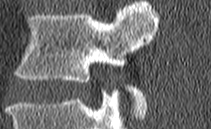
CT close-up of L3, sagittal slice.
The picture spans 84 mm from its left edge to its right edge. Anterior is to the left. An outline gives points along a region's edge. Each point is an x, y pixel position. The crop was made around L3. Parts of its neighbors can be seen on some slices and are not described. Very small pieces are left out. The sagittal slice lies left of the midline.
Of L3, the slice shows the vertebral body, the left pedicle, the left superior articular process, the left lamina and pars region and the left inferior articular process.
Vertebral body of L3: outline 72,13 97,20 89,84 16,78 13,73 29,42 27,18.
The left pedicle of L3 is at outline 97,21 108,22 111,27 110,65 92,62 92,40.
Left superior articular process of L3: outline 136,0 148,1 160,16 156,36 139,50 120,40 112,24 119,7.
Left lamina and pars region of L3: outline 111,23 117,36 138,50 127,59 124,67 111,66.
Position of the left inferior articular process of L3: outline 125,88 140,88 145,93 148,109 143,120 132,119 131,100.